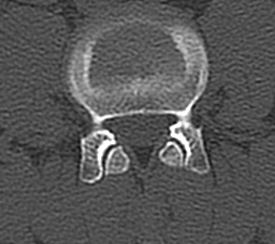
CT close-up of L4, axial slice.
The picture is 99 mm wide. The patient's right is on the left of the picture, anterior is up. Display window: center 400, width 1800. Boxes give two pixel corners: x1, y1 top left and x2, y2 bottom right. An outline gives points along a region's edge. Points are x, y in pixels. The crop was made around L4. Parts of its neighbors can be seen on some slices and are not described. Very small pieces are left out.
The slice cuts L4 through the vertebral body, both pedicles and both superior articular processes.
Position of the vertebral body of L4: box x1=65 y1=12 x2=210 y2=119.
Right pedicle of L4: outline 88,111 103,116 111,116 111,119 105,120 99,127 94,127 93,118.
The left pedicle of L4 is at box x1=173 y1=106 x2=193 y2=122.
The right superior articular process of L4 is at box x1=77 y1=128 x2=117 y2=184.
Left superior articular process of L4: box x1=168 y1=122 x2=213 y2=175.